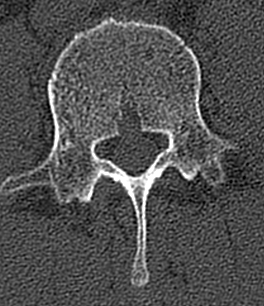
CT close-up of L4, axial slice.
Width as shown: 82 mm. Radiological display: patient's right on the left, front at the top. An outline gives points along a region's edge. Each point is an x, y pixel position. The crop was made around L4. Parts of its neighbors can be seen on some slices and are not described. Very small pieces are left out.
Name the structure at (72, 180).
The right lamina and pars region of L4.
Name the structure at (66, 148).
The right pedicle of L4.
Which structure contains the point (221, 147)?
The left transverse process of L4.
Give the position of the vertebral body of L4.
Outline (110, 16) (166, 25) (194, 48) (203, 86) (202, 115) (193, 123) (166, 135) (102, 142) (54, 129) (47, 84) (57, 55) (73, 34).
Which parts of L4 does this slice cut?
The vertebral body, both pedicles, both transverse processes, both laminae with the pars regions and the spinous process.
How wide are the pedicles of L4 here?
Widths on this slice: right pedicle about 14 mm, left pedicle about 13 mm.